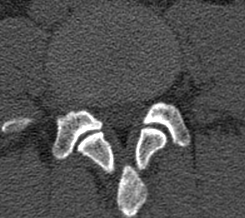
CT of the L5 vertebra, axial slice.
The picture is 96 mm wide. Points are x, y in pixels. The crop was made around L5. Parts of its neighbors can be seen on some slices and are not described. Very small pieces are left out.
Position of the right transverse process of L5: (14, 126).
The right superior articular process of L5 is at (71, 125).
Left superior articular process of L5: (163, 113).
Parts of L5 on this slice: the right transverse process and both superior articular processes.